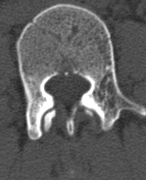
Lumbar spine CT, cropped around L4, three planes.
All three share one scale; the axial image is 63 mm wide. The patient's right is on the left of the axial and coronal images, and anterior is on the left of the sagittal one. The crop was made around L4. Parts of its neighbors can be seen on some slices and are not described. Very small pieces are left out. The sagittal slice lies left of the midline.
Image 1, axial, parts of L4: the vertebral body, both pedicles, the left transverse process, both superior articular processes, both laminae with the pars regions and the spinous process.
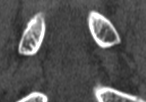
Image 2, coronal, parts of L4: the vertebral body and both pedicles.
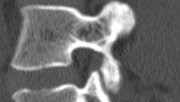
Image 3, sagittal, parts of L4: the vertebral body, the left pedicle, the left superior articular process, the left lamina and pars region and the left inferior articular process.
Summary: Widths on image 1: right pedicle about 9 mm, left pedicle about 12 mm. The interpedicular distance on image 1 is about 19 mm.